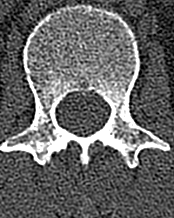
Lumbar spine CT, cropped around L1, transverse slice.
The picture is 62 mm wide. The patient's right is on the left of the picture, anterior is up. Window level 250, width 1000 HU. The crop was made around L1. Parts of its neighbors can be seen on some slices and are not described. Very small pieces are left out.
- Of L1, the slice shows the vertebral body, both pedicles, both transverse processes, the left superior articular process and both laminae with the pars regions.
- On this slice the right pedicle is about 7 mm wide.